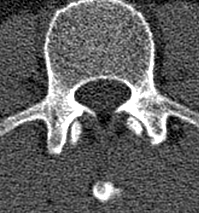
CT of the L2 vertebra, 6 transverse slices.
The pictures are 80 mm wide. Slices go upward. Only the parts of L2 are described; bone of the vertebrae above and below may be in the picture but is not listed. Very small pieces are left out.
Image 1, axial, parts of L2: both inferior articular processes and the spinous process.
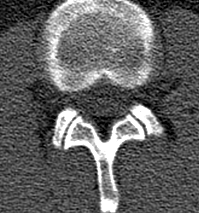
Image 2, axial, parts of L2: both laminae, both inferior articular processes and the spinous process.
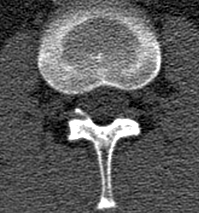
Image 3, axial, parts of L2: the vertebral body, both laminae and the spinous process.
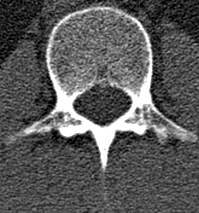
Image 4, axial, parts of L2: the vertebral body, both pedicles, both transverse processes, both laminae with the pars regions and the spinous process.
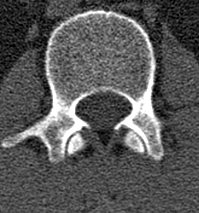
Image 5, axial, parts of L2: the vertebral body, both pedicles, the right transverse process, both superior articular processes and both laminae with the pars regions.
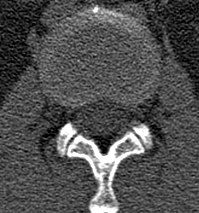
Image 6, axial, parts of L2: the vertebral body and both superior articular processes.
Summary: Widths on image 5: right pedicle about 11 mm, left pedicle about 9 mm. The interpedicular distance on image 5 is about 22 mm. The bony canal measures about 16 mm from front to back in the midline. The body is about 43 mm wide and 31 mm deep at mid-height.